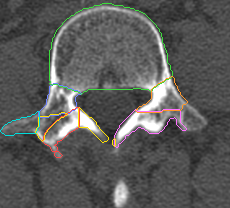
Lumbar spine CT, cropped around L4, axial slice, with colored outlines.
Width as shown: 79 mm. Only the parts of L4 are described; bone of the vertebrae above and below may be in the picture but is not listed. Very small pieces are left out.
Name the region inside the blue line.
The right pedicle of L4.
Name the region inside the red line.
The right superior articular process of L4.
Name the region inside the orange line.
The left pedicle of L4.
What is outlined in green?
The vertebral body of L4.
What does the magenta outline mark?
The left lamina and pars region of L4.
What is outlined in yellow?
The right lamina and pars region of L4.
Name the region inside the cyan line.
The right transverse process of L4.